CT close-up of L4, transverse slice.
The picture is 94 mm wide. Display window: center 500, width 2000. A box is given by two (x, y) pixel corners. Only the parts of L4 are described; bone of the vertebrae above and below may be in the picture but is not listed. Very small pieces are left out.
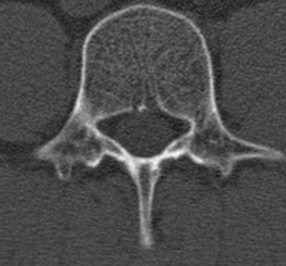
Of L4, the slice shows the vertebral body, both pedicles, both transverse processes, both laminae with the pars regions and the spinous process. Widths on this slice: right pedicle about 10 mm, left pedicle about 11 mm.
Position of the vertebral body of L4: box (76, 3)-(217, 119).
Position of the right pedicle of L4: box (53, 104)-(111, 141).
The left pedicle of L4 is at box (180, 104)-(232, 141).
Right transverse process of L4: box (30, 139)-(56, 160).
Position of the left transverse process of L4: box (229, 134)-(285, 160).
Position of the right lamina and pars region of L4: box (49, 138)-(146, 184).
The left lamina and pars region of L4 is at box (146, 138)-(241, 184).
The spinous process of L4 is at box (135, 182)-(155, 250).